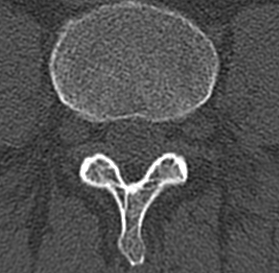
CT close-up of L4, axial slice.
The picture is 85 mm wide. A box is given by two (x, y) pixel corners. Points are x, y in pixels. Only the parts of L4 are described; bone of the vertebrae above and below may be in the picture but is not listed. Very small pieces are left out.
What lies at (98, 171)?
The right lamina of L4.
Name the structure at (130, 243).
The spinous process of L4.
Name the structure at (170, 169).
The left lamina of L4.
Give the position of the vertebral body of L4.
Box (48, 0)-(220, 123).
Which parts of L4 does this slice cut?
The vertebral body, both laminae and the spinous process.